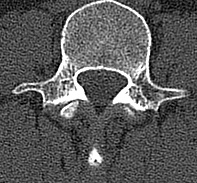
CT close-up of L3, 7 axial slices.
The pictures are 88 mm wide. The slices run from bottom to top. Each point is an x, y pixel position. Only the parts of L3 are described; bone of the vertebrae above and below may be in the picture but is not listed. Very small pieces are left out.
Image 1, axial, parts of L3: right inferior articular process of L3 at (68, 111); left inferior articular process of L3 at (127, 111); spinous process of L3 at (95, 158).
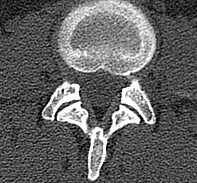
Image 2, axial, parts of L3: right lamina of L3 at (80, 119); left lamina of L3 at (118, 122); right inferior articular process of L3 at (66, 114); left inferior articular process of L3 at (130, 117); spinous process of L3 at (97, 153).
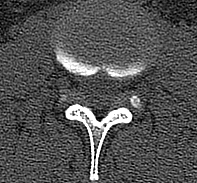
Image 3, axial, parts of L3: vertebral body of L3 at (68, 61); right lamina of L3 at (75, 112); left lamina of L3 at (121, 115); spinous process of L3 at (96, 138).
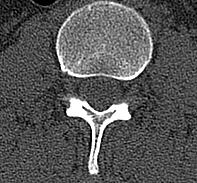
Image 4, axial, parts of L3: vertebral body of L3 at (108, 39); right lamina of L3 at (77, 108); left lamina of L3 at (115, 112); spinous process of L3 at (97, 132).
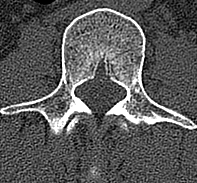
Image 5, axial, parts of L3: vertebral body of L3 at (104, 43); right pedicle of L3 at (64, 88); left pedicle of L3 at (133, 92); right transverse process of L3 at (38, 105); left transverse process of L3 at (164, 114); right superior articular process of L3 at (56, 125); left superior articular process of L3 at (132, 120); right lamina and pars region of L3 at (56, 105); left lamina and pars region of L3 at (139, 109).
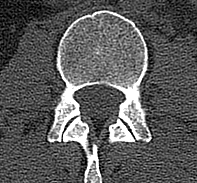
Image 6, axial, parts of L3: vertebral body of L3 at (106, 48); right pedicle of L3 at (67, 91); left pedicle of L3 at (131, 95); right superior articular process of L3 at (70, 108); left superior articular process of L3 at (134, 118); right lamina and pars region of L3 at (62, 98); left lamina and pars region of L3 at (137, 104).
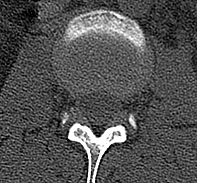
Image 7, axial, parts of L3: vertebral body of L3 at (101, 24); left superior articular process of L3 at (132, 121).
- On image 5 the right pedicle is about 8 mm wide and the left pedicle about 9 mm.
- On image 5 the pedicles lie about 23 mm apart.
- The body is about 38 mm wide and 32 mm deep at mid-height.